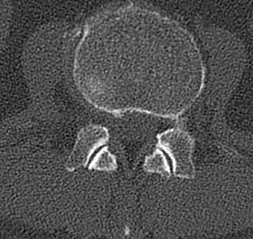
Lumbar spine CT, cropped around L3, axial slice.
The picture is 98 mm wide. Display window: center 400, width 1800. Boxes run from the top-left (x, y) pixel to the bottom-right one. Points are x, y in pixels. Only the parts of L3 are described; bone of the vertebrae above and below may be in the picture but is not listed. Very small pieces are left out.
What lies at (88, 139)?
The right superior articular process of L3.
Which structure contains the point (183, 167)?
The left superior articular process of L3.
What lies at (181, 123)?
The left pedicle of L3.
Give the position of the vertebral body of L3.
Box (64, 2) to (207, 119).